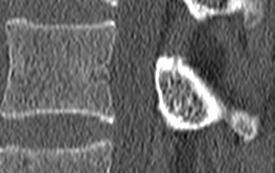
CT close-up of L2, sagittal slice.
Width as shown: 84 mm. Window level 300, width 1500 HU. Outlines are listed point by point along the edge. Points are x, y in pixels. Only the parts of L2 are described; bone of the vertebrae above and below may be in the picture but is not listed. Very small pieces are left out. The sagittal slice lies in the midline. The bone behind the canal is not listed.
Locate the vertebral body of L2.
Outline 7,18 26,18 39,25 89,25 116,18 111,77 116,123 110,126 78,113 4,120 0,107 8,65 3,30.
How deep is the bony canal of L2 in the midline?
The bony canal measures about 13 mm from front to back in the midline.